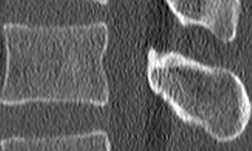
CT of the L2 vertebra, sagittal slice.
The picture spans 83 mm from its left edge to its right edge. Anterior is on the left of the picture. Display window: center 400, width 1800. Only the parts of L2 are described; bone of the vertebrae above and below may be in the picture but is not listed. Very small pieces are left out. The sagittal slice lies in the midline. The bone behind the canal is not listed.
Parts of L2 on this slice: the vertebral body. The body is about 29 mm high at the front, 26 mm centrally and 29 mm at the back.